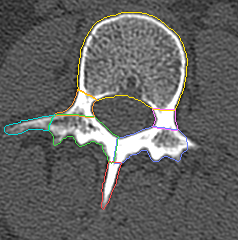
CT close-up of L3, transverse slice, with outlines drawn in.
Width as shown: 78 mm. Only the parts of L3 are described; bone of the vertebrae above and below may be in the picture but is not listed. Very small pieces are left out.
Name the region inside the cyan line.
The right transverse process of L3.
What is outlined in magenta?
The left pedicle of L3.
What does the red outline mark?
The spinous process of L3.
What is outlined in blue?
The left lamina and pars region of L3.
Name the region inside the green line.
The right lamina and pars region of L3.
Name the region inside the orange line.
The right pedicle of L3.
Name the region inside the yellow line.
The vertebral body of L3.